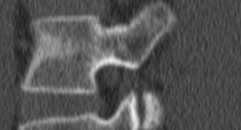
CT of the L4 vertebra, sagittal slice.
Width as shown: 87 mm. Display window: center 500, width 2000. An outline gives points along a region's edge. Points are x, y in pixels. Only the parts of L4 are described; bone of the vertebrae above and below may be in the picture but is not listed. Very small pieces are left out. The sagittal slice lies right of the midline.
The slice cuts L4 through the vertebral body, the right pedicle, the right superior articular process, the right lamina and pars region and the right inferior articular process.
Vertebral body of L4: outline (91, 14) (103, 25) (97, 95) (22, 93) (19, 82) (35, 44) (32, 19).
Position of the right pedicle of L4: outline (113, 24) (126, 25) (127, 62) (125, 68) (116, 68) (115, 66) (101, 68) (99, 58) (100, 36) (103, 27).
The right superior articular process of L4 is at outline (159, 0) (173, 9) (179, 21) (156, 45) (127, 24) (139, 7).
Position of the right lamina and pars region of L4: outline (125, 24) (129, 24) (140, 35) (156, 44) (147, 61) (138, 70) (125, 68) (127, 61) (127, 29).
Right inferior articular process of L4: outline (147, 91) (156, 93) (163, 104) (162, 122) (152, 129) (143, 129) (144, 106) (141, 97).